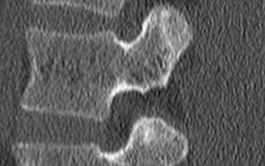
Lumbar spine CT, cropped around L1, sagittal slice.
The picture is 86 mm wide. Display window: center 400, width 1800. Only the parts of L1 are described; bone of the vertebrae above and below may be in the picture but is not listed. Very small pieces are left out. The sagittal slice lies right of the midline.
Findings: The slice cuts L1 through the vertebral body, the right pedicle, the right superior articular process and the right lamina and pars region.